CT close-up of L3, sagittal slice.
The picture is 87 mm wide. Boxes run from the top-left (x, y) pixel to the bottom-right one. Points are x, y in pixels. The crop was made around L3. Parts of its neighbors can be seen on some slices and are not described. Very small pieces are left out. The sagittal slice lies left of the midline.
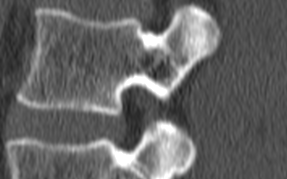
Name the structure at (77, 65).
The vertebral body of L3.
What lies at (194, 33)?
The left superior articular process of L3.
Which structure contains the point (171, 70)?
The left lamina and pars region of L3.
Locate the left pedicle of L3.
Box (129, 31) to (157, 93).